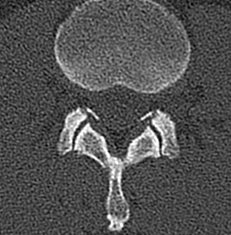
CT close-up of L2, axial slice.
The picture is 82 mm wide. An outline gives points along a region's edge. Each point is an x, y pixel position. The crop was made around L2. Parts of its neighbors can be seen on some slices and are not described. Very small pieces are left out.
The right lamina of L2 is at outline 93,131 106,137 110,151 118,157 118,168 101,167 93,160 81,155.
The left lamina of L2 is at outline 140,133 152,158 118,170 117,157 125,156 128,143.
Right inferior articular process of L2: outline 86,125 90,125 94,130 81,155 78,155 72,150 73,140 79,130.
Left inferior articular process of L2: outline 148,125 160,140 162,155 158,159 151,158 142,134.
The spinous process of L2 is at outline 102,167 124,169 123,187 130,204 130,217 120,232 108,230 104,206 108,173.
- The slice cuts L2 through both laminae, both inferior articular processes and the spinous process.